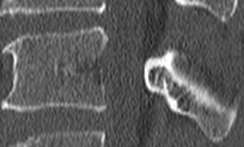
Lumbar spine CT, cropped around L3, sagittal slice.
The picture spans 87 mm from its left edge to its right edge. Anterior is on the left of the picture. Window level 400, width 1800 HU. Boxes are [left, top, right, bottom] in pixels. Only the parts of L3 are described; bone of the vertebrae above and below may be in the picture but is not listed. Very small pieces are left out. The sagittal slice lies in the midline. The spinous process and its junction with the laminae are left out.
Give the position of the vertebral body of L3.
Box [0, 27, 109, 112].
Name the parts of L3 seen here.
The vertebral body.
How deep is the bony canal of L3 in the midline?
Midline anteroposterior diameter of the bony canal: about 13 mm.